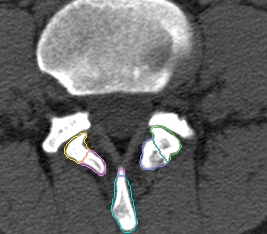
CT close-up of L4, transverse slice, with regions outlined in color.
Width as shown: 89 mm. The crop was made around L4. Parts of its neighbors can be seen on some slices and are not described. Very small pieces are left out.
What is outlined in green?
The left inferior articular process of L4.
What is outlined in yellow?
The right inferior articular process of L4.
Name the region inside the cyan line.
The spinous process of L4.
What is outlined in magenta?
The right lamina of L4.
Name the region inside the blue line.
The left lamina of L4.